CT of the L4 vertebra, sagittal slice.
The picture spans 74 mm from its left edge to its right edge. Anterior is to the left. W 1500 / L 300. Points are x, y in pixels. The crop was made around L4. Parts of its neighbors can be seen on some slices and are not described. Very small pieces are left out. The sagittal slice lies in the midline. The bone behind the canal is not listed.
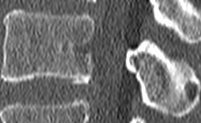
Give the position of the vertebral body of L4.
(36, 45).
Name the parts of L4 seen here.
The vertebral body.
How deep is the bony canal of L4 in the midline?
The bony canal measures about 13 mm from front to back in the midline.